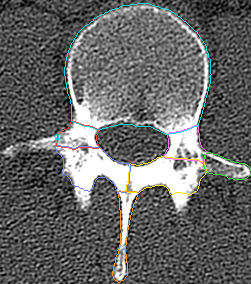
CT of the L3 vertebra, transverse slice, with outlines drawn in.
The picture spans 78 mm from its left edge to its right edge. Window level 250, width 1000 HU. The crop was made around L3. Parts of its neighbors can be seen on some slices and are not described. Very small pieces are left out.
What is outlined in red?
The right pedicle of L3.
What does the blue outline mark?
The right lamina and pars region of L3.
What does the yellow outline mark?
The left lamina and pars region of L3.
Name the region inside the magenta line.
The left pedicle of L3.
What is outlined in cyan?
The vertebral body of L3.
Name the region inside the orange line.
The spinous process of L3.
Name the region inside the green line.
The left transverse process of L3.